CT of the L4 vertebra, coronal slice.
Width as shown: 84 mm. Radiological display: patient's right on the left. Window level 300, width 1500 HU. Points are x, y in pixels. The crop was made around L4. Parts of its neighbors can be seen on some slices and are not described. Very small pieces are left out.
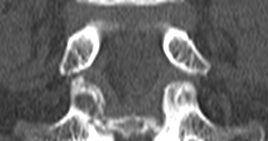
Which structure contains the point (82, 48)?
The right pedicle of L4.
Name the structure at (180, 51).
The left pedicle of L4.
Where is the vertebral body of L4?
(97, 27).
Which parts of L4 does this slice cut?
The vertebral body and both pedicles.
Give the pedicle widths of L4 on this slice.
On this slice the right pedicle is about 11 mm wide and the left pedicle about 11 mm.